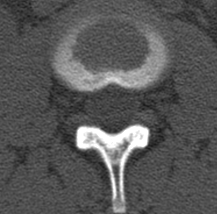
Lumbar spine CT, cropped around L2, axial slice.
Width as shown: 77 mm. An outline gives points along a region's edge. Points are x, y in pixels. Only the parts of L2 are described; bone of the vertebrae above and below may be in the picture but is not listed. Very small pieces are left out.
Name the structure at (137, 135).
The left lamina of L2.
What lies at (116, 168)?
The spinous process of L2.
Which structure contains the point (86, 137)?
The right lamina of L2.
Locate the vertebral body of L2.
Outline 86,16 100,17 79,36 79,45 75,52 78,59 94,68 127,69 140,66 148,53 148,48 146,38 139,31 137,23 145,23 162,34 171,54 171,62 160,79 143,90 129,90 112,84 91,93 70,89 64,84 53,68 54,49 60,36 75,21.
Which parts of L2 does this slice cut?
The vertebral body, both laminae and the spinous process.